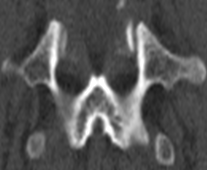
Lumbar spine CT, cropped around L2, coronal slice.
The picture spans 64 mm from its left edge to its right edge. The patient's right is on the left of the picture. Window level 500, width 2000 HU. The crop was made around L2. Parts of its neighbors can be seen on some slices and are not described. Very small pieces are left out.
- Parts of L2 on this slice: both transverse processes, both superior articular processes, both laminae with the pars regions and the left inferior articular process.